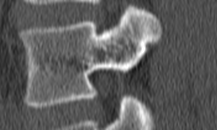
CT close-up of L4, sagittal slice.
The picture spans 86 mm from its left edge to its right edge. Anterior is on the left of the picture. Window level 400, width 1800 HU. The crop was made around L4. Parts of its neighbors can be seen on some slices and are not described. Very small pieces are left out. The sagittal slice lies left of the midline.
Parts of L4 on this slice: the vertebral body, the left pedicle, the left superior articular process and the left lamina and pars region.